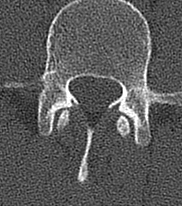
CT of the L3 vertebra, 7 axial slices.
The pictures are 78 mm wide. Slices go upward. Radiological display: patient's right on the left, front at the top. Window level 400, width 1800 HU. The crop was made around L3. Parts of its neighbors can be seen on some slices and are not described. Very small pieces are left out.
Image 1, axial, parts of L3: the left inferior articular process.
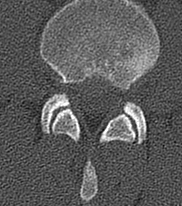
Image 2, axial, parts of L3: both laminae, both inferior articular processes and the spinous process.
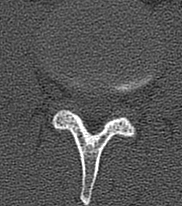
Image 3, axial, parts of L3: the vertebral body, both laminae and the spinous process.
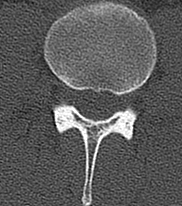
Image 4, axial, parts of L3: the vertebral body, the left pedicle, the right lamina, the left lamina and pars region and the spinous process.
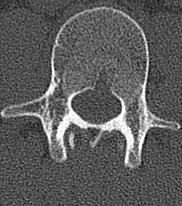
Image 5, axial, parts of L3: the vertebral body, both pedicles, both transverse processes, both superior articular processes and both laminae with the pars regions.
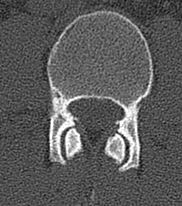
Image 6, axial, parts of L3: the vertebral body, both pedicles, both superior articular processes and the right lamina and pars region.
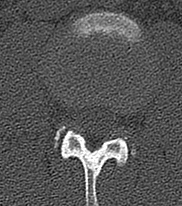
Image 7, axial, parts of L3: the vertebral body and the right superior articular process.
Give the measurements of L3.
On image 5 the right pedicle is about 12 mm wide and the left pedicle about 11 mm. On image 5 the pedicles lie about 21 mm apart. Midline anteroposterior diameter of the bony canal: about 12 mm. The vertebral body measures about 47 mm across at its waist and 36 mm from front to back.